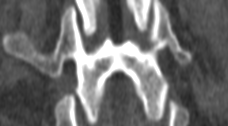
Lumbar spine CT, cropped around L4, coronal slice.
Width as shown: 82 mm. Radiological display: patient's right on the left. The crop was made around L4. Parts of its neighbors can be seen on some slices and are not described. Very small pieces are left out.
- The slice cuts L4 through the right transverse process, both superior articular processes, both laminae with the pars regions and both inferior articular processes.